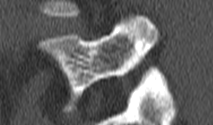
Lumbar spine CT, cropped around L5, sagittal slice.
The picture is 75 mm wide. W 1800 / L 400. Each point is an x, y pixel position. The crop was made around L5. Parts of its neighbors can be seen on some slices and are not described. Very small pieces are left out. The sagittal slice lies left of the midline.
Of L5, the slice shows the vertebral body, the left pedicle, the left superior articular process and the left lamina and pars region.
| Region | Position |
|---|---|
| vertebral body of L5 | (65, 50) |
| left pedicle of L5 | (99, 59) |
| left superior articular process of L5 | (143, 34) |
| left lamina and pars region of L5 | (127, 58) |